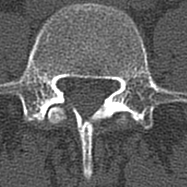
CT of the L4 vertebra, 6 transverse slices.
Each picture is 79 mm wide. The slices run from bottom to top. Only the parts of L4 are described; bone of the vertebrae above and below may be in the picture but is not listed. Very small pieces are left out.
Image 1, axial, parts of L4: both inferior articular processes.
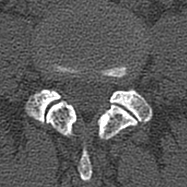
Image 2, axial, parts of L4: both laminae, both inferior articular processes and the spinous process.
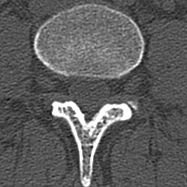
Image 3, axial, parts of L4: the vertebral body, both laminae and the spinous process.
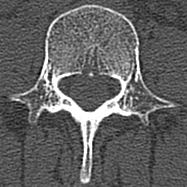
Image 4, axial, parts of L4: the vertebral body, both pedicles, both transverse processes, both laminae with the pars regions and the spinous process.
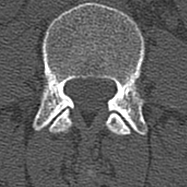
Image 5, axial, parts of L4: the vertebral body, both pedicles, both superior articular processes and both laminae with the pars regions.
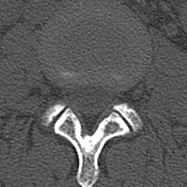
Image 6, axial, parts of L4: both superior articular processes.
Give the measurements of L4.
On image 4 the right pedicle is about 9 mm wide and the left pedicle about 10 mm. The interpedicular distance on image 4 is about 25 mm. The vertebral body measures about 43 mm across at its waist and 32 mm from front to back.